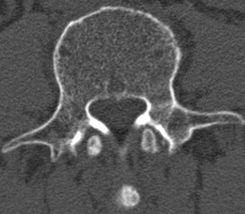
CT close-up of L4, transverse slice.
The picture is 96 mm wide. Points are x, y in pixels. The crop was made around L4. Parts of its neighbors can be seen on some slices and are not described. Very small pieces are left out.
The vertebral body of L4 is at (115, 51).
The right pedicle of L4 is at (68, 107).
Position of the left pedicle of L4: (166, 101).
Right transverse process of L4: (41, 134).
Position of the left transverse process of L4: (194, 119).
Right superior articular process of L4: (78, 131).
Position of the left superior articular process of L4: (174, 138).
Right lamina and pars region of L4, in 2 parts: (60, 128); (98, 124).
The left lamina and pars region of L4 appears in 2 pieces: (138, 122); (177, 118).
- Of L4, the slice shows the vertebral body, both pedicles, both transverse processes, both superior articular processes and both laminae with the pars regions.
- On this slice the right pedicle is about 13 mm wide and the left pedicle about 12 mm.
- The interpedicular distance on this slice is about 22 mm.